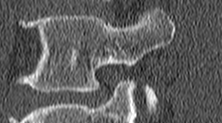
CT close-up of L4, sagittal slice.
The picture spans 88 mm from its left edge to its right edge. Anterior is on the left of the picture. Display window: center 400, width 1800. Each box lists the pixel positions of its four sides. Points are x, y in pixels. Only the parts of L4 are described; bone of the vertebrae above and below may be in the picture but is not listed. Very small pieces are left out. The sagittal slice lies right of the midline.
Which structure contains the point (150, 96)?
The right inferior articular process of L4.
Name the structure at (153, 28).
The right superior articular process of L4.
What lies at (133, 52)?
The right lamina and pars region of L4.
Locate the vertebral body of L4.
Box left=17, top=13, right=110, bottom=94.